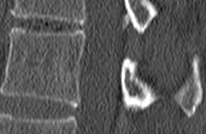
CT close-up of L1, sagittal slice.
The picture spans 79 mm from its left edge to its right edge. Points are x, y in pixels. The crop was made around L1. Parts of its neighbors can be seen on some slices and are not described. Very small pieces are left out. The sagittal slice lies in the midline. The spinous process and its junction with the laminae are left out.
Of L1, the slice shows the vertebral body. The body is about 27 mm high at the front, 25 mm centrally and 31 mm at the back. Midline anteroposterior diameter of the bony canal: about 16 mm.
The vertebral body of L1 is at (46, 63).